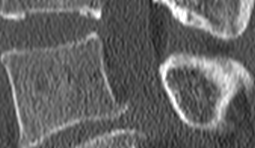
CT close-up of L5, sagittal slice.
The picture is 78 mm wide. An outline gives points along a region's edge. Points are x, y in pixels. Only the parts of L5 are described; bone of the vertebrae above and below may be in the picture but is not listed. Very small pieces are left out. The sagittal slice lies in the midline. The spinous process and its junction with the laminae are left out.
Of L5, the slice shows the vertebral body. The body is about 32 mm high at the front, 25 mm centrally and 27 mm at the back.
{"vertebral body of L5": "outline 91,31 101,35 114,97 130,109 114,120 77,123 54,133 38,147 19,147 19,124 1,55 9,48 66,44"}